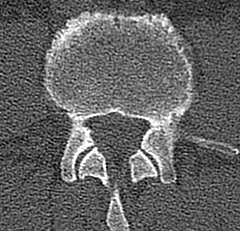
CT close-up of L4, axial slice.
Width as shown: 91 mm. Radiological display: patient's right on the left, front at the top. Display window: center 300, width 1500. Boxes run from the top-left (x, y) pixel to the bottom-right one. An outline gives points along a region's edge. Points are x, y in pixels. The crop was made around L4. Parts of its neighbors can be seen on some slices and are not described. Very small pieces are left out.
Findings: The slice cuts L4 through the vertebral body, both pedicles, the left transverse process, both superior articular processes and the left lamina and pars region.
Vertebral body of L4: box (44, 11) to (197, 121).
The right pedicle of L4 is at box (66, 114) to (89, 129).
Position of the left pedicle of L4: box (147, 116) to (182, 134).
Left transverse process of L4: outline 184,134 224,142 235,146 239,153 226,155 212,151 200,147 193,141 188,140.
Right superior articular process of L4: box (59, 128) to (95, 183).
The left superior articular process of L4 is at box (141, 130) to (178, 184).
Left lamina and pars region of L4: outline 171,132 174,134 180,134 180,139 176,142 173,149 171,140 166,136 159,133 170,133.